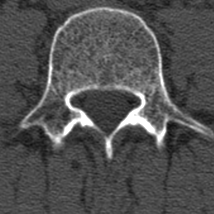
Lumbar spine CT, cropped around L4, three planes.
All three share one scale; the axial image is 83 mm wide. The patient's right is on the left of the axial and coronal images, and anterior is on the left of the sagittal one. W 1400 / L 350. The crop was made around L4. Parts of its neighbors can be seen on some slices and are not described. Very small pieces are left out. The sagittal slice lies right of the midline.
Image 1, axial, parts of L4: the vertebral body, both pedicles, both transverse processes, both superior articular processes, both laminae with the pars regions and the spinous process.
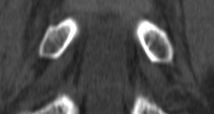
Image 2, coronal, parts of L4: both pedicles.
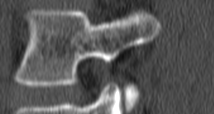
Image 3, sagittal, parts of L4: the vertebral body, the right pedicle, the right superior articular process, the right lamina and pars region and the right inferior articular process.
On image 1 the right pedicle is about 11 mm wide and the left pedicle about 12 mm. On image 1 the pedicles lie about 25 mm apart.